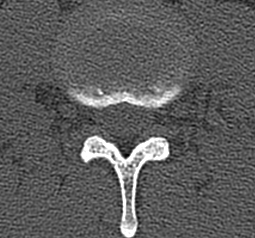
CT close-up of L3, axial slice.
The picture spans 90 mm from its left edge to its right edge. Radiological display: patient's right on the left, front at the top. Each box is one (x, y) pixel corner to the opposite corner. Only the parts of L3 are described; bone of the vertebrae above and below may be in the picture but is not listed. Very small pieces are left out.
Parts of L3 on this slice: the vertebral body, both laminae and the spinous process.
Vertebral body of L3: box (70, 83) to (182, 109).
The right lamina of L3 is at box (80, 135) to (128, 167).
Left lamina of L3: box (126, 136) to (171, 167).
The spinous process of L3 is at box (114, 166) to (141, 237).